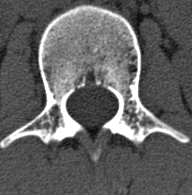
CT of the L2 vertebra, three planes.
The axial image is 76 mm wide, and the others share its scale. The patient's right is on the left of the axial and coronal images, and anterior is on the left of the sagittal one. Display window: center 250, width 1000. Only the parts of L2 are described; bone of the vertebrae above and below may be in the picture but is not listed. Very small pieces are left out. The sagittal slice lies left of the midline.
Image 1, axial, parts of L2: the vertebral body, both pedicles, both transverse processes and both laminae with the pars regions.
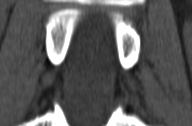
Image 2, coronal, parts of L2: the vertebral body and both pedicles.
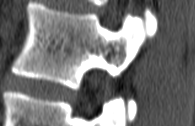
Image 3, sagittal, parts of L2: the vertebral body, the left pedicle, the left superior articular process, the left lamina and pars region and the left inferior articular process.
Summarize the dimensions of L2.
- Widths on image 1: right pedicle about 8 mm, left pedicle about 9 mm.
- The interpedicular distance on image 1 is about 20 mm.